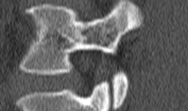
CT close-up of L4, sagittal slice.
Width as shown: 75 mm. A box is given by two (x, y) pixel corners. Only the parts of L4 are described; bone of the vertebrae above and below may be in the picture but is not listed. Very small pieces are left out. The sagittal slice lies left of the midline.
Vertebral body of L4: box (18, 4)-(80, 75).
Left pedicle of L4: box (74, 18)-(100, 51).
Left superior articular process of L4: box (107, 0)-(144, 35).
Position of the left lamina and pars region of L4: box (98, 16)-(123, 55).
Position of the left inferior articular process of L4: box (112, 77)-(130, 110).
Findings: Of L4, the slice shows the vertebral body, the left pedicle, the left superior articular process, the left lamina and pars region and the left inferior articular process.